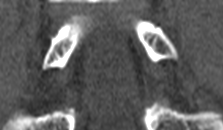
Lumbar spine CT, cropped around L4, coronal slice.
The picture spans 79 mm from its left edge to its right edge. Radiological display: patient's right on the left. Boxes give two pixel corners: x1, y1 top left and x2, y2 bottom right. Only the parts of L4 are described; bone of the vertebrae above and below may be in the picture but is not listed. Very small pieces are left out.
The slice cuts L4 through the vertebral body and both pedicles. The interpedicular distance on this slice is about 24 mm.
The vertebral body of L4 is at box x1=63 y1=16 x2=90 y2=38.
Position of the right pedicle of L4: box x1=42 y1=26 x2=82 y2=70.
The left pedicle of L4 is at box x1=135 y1=21 x2=179 y2=61.